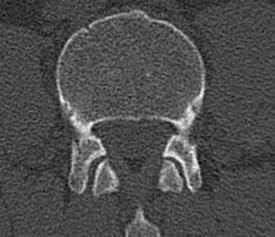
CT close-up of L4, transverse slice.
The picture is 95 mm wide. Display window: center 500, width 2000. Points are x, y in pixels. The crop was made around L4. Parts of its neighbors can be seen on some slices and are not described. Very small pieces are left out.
Findings: Of L4, the slice shows the vertebral body, both pedicles, both superior articular processes and the right lamina and pars region.
Position of the vertebral body of L4: (129, 66).
The right pedicle of L4 is at (78, 129).
The left pedicle of L4 is at (181, 129).
Right superior articular process of L4: (84, 152).
The left superior articular process of L4 is at (179, 147).
Right lamina and pars region of L4: (74, 137).